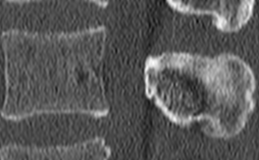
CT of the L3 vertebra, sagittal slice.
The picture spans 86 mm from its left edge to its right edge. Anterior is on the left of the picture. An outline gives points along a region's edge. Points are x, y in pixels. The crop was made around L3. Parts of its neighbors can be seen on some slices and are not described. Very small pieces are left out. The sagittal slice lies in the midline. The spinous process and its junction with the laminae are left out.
Of L3, the slice shows the vertebral body. The body is about 31 mm high at the front, 27 mm centrally and 31 mm at the back.
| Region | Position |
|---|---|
| vertebral body of L3 | outline (89, 26) (108, 28) (103, 76) (111, 115) (93, 119) (78, 113) (53, 113) (23, 122) (2, 119) (1, 32) (77, 32) |